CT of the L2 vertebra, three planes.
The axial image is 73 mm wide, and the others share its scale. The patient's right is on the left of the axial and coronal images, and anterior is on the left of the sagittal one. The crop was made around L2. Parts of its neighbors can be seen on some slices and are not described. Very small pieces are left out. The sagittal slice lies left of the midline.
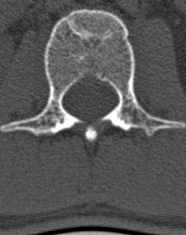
Image 1, axial, parts of L2: the vertebral body, both pedicles, both transverse processes and both laminae with the pars regions.
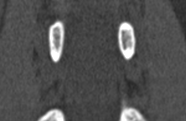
Image 2, coronal, parts of L2: both pedicles.
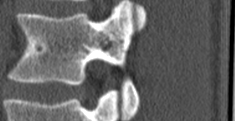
Image 3, sagittal, parts of L2: the vertebral body, the left pedicle, the left superior articular process, the left lamina and pars region and the left inferior articular process.
Widths on image 1: right pedicle about 6 mm, left pedicle about 7 mm. The interpedicular distance on image 1 is about 21 mm.